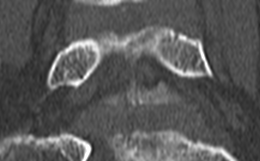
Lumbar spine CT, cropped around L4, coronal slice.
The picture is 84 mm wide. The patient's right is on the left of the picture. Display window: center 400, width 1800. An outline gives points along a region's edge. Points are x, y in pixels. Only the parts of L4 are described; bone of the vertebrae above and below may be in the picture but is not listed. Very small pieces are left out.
- Parts of L4 on this slice: the vertebral body and both pedicles.
- On this slice the pedicles lie about 21 mm apart.
The vertebral body of L4 appears in 2 pieces: outline 147,25 171,26 179,32 164,50 162,60 168,70 151,57 141,57 134,66 120,54 102,57 99,48 88,38 102,31 127,33; outline 158,83 166,84 176,96 179,96 179,103 155,107 130,107 126,103 122,106 104,104 110,96 129,89 131,84 145,88 156,86.
The right pedicle of L4 is at outline 88,37 101,49 99,68 77,90 63,87 49,92 44,80 57,52 75,39.
Left pedicle of L4: outline 178,32 202,39 212,79 180,80 164,67 163,49.